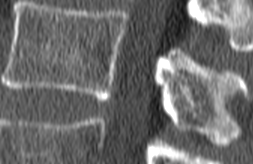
CT close-up of L4, sagittal slice.
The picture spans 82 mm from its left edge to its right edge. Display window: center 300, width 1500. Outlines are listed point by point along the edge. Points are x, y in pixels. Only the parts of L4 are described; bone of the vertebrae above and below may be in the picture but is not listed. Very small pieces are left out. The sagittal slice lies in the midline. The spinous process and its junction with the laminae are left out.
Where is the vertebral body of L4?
Outline (18, 1) (125, 9) (127, 30) (109, 100) (2, 83).
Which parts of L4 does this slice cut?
The vertebral body.
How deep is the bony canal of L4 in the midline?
The bony canal measures about 13 mm from front to back in the midline.